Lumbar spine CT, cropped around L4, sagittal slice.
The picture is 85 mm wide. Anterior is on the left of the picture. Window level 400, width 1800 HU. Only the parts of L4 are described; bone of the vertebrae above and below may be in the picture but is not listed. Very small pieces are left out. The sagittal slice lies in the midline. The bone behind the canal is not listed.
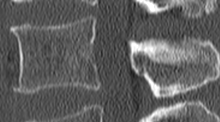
The slice cuts L4 through the vertebral body. The bony canal measures about 13 mm from front to back in the midline.